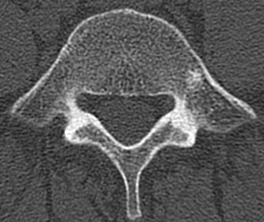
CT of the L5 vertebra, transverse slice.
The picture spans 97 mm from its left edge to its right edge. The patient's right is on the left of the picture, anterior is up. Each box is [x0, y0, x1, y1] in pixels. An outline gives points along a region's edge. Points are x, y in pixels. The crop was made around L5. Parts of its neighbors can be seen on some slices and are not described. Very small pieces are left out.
Findings: Parts of L5 on this slice: the vertebral body, both pedicles, both transverse processes, both laminae with the pars regions and the spinous process.
The vertebral body of L5 is at box [45, 8, 211, 97].
Position of the right pedicle of L5: box [34, 74, 81, 108].
Position of the left pedicle of L5: box [167, 75, 226, 109].
Position of the right transverse process of L5: box [11, 87, 40, 125].
Position of the left transverse process of L5: box [220, 92, 256, 122].
Position of the right lamina and pars region of L5: outline 79,107 99,119 115,138 132,145 132,165 114,165 102,151 94,146 67,142 65,140 67,119 61,114 45,128 34,128 29,124 35,121 39,108.
The left lamina and pars region of L5 is at outline 174,106 180,109 221,108 223,120 245,121 224,132 203,128 192,147 162,147 146,165 132,165 132,145.
Position of the spinous process of L5: box [115, 164, 147, 221].